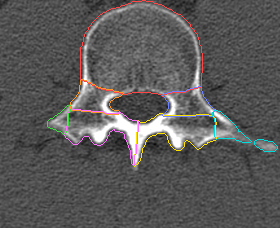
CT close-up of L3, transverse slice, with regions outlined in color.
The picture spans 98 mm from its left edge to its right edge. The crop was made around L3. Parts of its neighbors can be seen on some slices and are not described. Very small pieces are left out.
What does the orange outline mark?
The right pedicle of L3.
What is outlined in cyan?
The left transverse process of L3.
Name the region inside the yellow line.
The left lamina and pars region of L3.
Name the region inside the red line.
The vertebral body of L3.
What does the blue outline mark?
The left pedicle of L3.
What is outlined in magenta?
The right lamina and pars region of L3.
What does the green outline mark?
The right transverse process of L3.